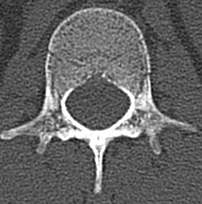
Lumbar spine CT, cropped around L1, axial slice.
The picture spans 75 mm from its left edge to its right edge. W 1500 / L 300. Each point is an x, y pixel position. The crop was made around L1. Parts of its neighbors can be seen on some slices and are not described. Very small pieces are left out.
Vertebral body of L1: (95, 43).
The right pedicle of L1 is at (51, 104).
The left pedicle of L1 is at (143, 102).
Position of the right transverse process of L1: (23, 129).
The left transverse process of L1 is at (171, 122).
Right lamina and pars region of L1: (44, 127).
Left lamina and pars region of L1: (131, 125).
The spinous process of L1 is at (98, 153).
Findings: Of L1, the slice shows the vertebral body, both pedicles, both transverse processes, both laminae with the pars regions and the spinous process. On this slice the right pedicle is about 8 mm wide and the left pedicle about 9 mm.